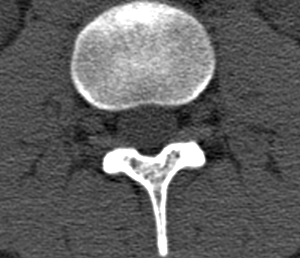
CT of the L3 vertebra, axial slice.
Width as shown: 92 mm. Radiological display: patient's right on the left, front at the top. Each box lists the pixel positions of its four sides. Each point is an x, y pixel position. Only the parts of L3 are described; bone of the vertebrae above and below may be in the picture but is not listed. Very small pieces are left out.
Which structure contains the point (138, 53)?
The vertebral body of L3.
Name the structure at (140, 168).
The right lamina of L3.
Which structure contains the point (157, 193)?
The spinous process of L3.
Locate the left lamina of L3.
Box left=152, top=141, right=207, bottom=184.